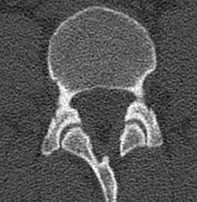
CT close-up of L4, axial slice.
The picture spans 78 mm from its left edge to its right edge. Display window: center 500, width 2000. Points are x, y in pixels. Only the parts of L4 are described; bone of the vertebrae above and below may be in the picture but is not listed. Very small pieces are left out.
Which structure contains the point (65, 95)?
The right pedicle of L4.
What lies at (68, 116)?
The right superior articular process of L4.
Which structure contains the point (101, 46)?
The vertebral body of L4.
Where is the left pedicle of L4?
(138, 92).